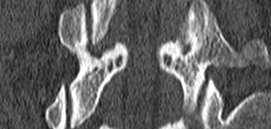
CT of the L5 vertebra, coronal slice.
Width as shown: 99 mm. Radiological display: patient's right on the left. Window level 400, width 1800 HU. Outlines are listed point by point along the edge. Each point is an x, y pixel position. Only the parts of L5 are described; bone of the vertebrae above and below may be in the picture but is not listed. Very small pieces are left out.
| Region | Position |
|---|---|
| left transverse process of L5 | outline 250,40 261,40 266,43 265,48 270,60 265,68 249,67 248,63 242,58 239,52 240,47 242,50 243,49 |
| right superior articular process of L5 | outline 78,4 84,5 88,41 80,48 65,48 58,34 59,19 64,10 |
| left superior articular process of L5 | outline 194,1 205,1 218,22 222,36 213,43 177,41 184,37 186,26 183,19 |
| right lamina and pars region of L5 | outline 113,43 123,43 130,50 127,60 129,66 117,73 116,78 109,82 97,100 92,95 88,95 81,82 73,82 79,74 78,67 88,63 65,48 82,47 87,57 99,57 108,51 107,48 |
| left lamina and pars region of L5 | outline 220,36 240,52 249,67 212,66 205,71 204,78 198,78 183,89 169,73 160,71 151,56 161,43 212,43 |
| right inferior articular process of L5 | outline 71,82 82,82 88,94 98,100 95,112 78,128 70,125 72,103 68,86 |
| left inferior articular process of L5 | outline 205,76 196,112 194,111 194,116 190,116 183,109 184,88 189,87 197,78 203,78 |
Parts of L5 on this slice: the left transverse process, both superior articular processes, both laminae with the pars regions and both inferior articular processes.